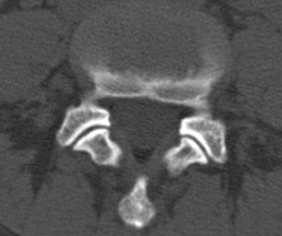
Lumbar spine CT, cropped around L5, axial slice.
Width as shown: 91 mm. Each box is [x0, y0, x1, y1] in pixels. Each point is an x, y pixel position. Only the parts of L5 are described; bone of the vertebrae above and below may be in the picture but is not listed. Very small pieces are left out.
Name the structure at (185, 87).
The vertebral body of L5.
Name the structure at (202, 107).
The left pedicle of L5.
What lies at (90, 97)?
The right pedicle of L5.
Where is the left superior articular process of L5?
Box [177, 115, 229, 164].